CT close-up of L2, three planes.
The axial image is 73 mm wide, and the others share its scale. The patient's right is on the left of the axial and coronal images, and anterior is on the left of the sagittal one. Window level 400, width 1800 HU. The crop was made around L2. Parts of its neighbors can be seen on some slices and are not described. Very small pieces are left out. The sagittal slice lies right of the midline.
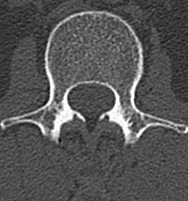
Image 1, axial, parts of L2: the vertebral body, both pedicles, both transverse processes, both superior articular processes and both laminae with the pars regions.
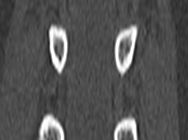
Image 2, coronal, parts of L2: both pedicles.
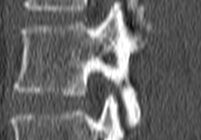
Image 3, sagittal, parts of L2: the vertebral body, the right pedicle, the right superior articular process, the right lamina and pars region and the right inferior articular process.
Width of the left pedicle on image 1: about 8 mm.